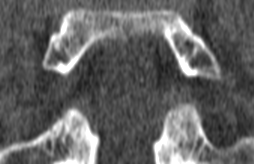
CT close-up of L4, coronal slice.
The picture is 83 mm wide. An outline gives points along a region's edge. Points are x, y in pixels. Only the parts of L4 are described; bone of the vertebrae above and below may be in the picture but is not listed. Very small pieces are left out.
Parts of L4 on this slice: the vertebral body and both pedicles. On this slice the pedicles lie about 31 mm apart.
Position of the vertebral body of L4: outline 89,6 172,8 183,16 186,25 175,28 166,40 160,35 151,35 126,42 105,41 86,51 81,44 66,40 57,32 63,11.
The right pedicle of L4 is at outline 57,32 67,40 82,44 86,49 79,64 67,76 51,73 42,67 49,37.
Left pedicle of L4: outline 187,23 212,52 221,75 217,81 183,76 177,68 166,38 170,31.